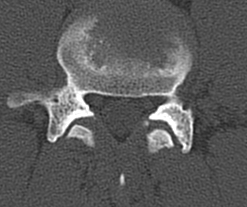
Lumbar spine CT, cropped around L5, transverse slice.
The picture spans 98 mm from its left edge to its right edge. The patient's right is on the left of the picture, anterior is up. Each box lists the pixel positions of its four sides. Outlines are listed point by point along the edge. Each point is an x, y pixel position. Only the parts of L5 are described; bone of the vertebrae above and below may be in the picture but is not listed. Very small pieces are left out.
- Of L5, the slice shows the vertebral body, both pedicles, the right transverse process, both superior articular processes and the right lamina and pars region.
Position of the vertebral body of L5: box left=56, top=15, right=193, bottom=98.
The right pedicle of L5 is at box left=48, top=75, right=86, bottom=100.
Position of the left pedicle of L5: box left=168, top=90, right=184, bottom=103.
Position of the right transverse process of L5: box left=6, top=90, right=50, bottom=110.
The right superior articular process of L5 is at box left=44, top=102, right=95, bottom=144.
The left superior articular process of L5 is at box left=147, top=104, right=194, bottom=154.
Right lamina and pars region of L5: outline (49, 98) (64, 100) (86, 100) (87, 103) (77, 103) (57, 112) (57, 111) (49, 120) (47, 110) (38, 101) (43, 101).